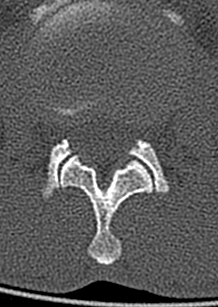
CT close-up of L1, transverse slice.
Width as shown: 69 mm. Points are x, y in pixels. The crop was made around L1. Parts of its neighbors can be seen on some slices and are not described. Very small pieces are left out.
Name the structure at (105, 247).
The spinous process of L1.
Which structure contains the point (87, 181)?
The right lamina of L1.
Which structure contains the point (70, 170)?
The right inferior articular process of L1.
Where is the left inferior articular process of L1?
(144, 178).
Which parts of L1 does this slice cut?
Both laminae, both inferior articular processes and the spinous process.